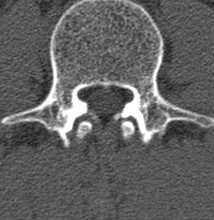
Lumbar spine CT, cropped around L3, 6 transverse slices.
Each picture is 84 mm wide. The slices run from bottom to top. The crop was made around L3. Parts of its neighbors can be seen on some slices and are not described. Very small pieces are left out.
Image 1, axial, parts of L3: both inferior articular processes.
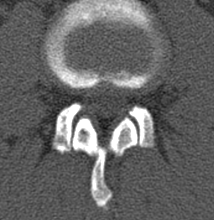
Image 2, axial, parts of L3: both laminae, both inferior articular processes and the spinous process.
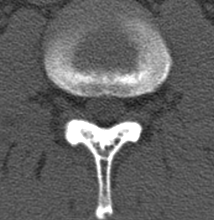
Image 3, axial, parts of L3: the vertebral body, both laminae and the spinous process.
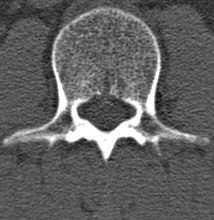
Image 4, axial, parts of L3: the vertebral body, both pedicles, both transverse processes, both laminae with the pars regions and the spinous process.
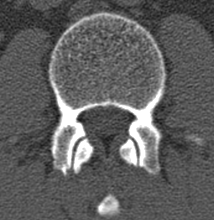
Image 5, axial, parts of L3: the vertebral body, both pedicles, the left transverse process, both superior articular processes and both laminae with the pars regions.
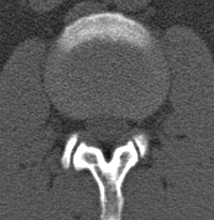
Image 6, axial, parts of L3: the vertebral body and both superior articular processes.
On image 4 the right pedicle is about 8 mm wide and the left pedicle about 8 mm. On image 4 the pedicles lie about 21 mm apart. Midline anteroposterior diameter of the bony canal: about 12 mm. The vertebral body measures about 43 mm across at its waist and 35 mm from front to back.